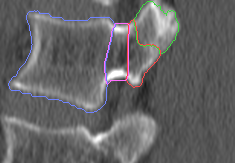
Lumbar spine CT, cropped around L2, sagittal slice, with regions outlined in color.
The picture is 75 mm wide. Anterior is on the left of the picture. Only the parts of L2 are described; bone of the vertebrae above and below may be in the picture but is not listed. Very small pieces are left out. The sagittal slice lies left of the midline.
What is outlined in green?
The left superior articular process of L2.
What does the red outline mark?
The left lamina and pars region of L2.
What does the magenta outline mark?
The left pedicle of L2.
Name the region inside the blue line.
The vertebral body of L2.